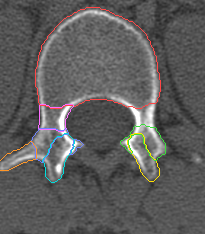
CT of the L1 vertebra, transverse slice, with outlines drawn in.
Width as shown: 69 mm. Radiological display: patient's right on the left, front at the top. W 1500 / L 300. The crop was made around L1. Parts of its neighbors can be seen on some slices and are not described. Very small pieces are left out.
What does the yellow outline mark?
The left superior articular process of L1.
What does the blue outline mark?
The right lamina and pars region of L1.
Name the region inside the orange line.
The right transverse process of L1.
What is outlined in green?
The left lamina and pars region of L1.
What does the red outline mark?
The vertebral body of L1.
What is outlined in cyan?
The right superior articular process of L1.
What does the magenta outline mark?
The right pedicle of L1.